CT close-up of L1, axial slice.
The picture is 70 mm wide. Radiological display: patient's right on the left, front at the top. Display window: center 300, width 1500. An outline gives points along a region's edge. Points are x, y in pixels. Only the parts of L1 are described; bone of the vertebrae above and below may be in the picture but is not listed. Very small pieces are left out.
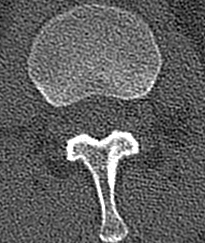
Findings: Parts of L1 on this slice: the vertebral body, both laminae and the spinous process.
The vertebral body of L1 is at outline 93,1 135,12 150,25 162,48 162,73 145,99 95,97 54,108 25,76 24,55 47,18.
Right lamina of L1: outline 80,132 102,139 105,166 87,168 80,161 65,159 65,140.
Position of the left lamina of L1: outline 114,130 132,133 141,143 141,152 123,158 117,167 109,167 105,166 102,139.
Spinous process of L1: outline 98,166 117,168 116,204 129,228 128,236 119,242 104,242 98,237 100,205 88,168.